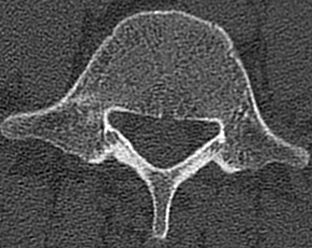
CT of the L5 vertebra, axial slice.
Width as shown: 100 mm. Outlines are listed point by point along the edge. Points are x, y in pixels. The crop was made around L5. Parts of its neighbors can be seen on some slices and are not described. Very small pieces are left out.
The vertebral body of L5 is at outline 149,8 185,11 223,28 256,99 217,121 162,119 111,112 73,82 112,25.
Position of the right pedicle of L5: outline 75,83 113,112 106,117 110,127 60,120 57,117 55,104.
The left pedicle of L5 is at outline 255,99 269,130 266,145 215,142 215,121.
Right transverse process of L5: outline 54,105 57,119 53,132 25,140 14,140 0,133 2,122 12,113.
Left transverse process of L5: outline 267,134 301,146 309,155 309,163 305,167 296,167 269,157 264,147.
The right lamina and pars region of L5 is at outline 56,119 118,129 148,161 161,165 161,184 145,184 136,172 114,159 83,162 49,145 49,141 41,142 36,136 52,132.
The left lamina and pars region of L5 is at outline 213,139 216,142 264,146 267,154 276,162 260,169 235,171 211,163 203,166 183,184 161,184 161,164 175,162.
The spinous process of L5 is at outline 153,199 174,205 169,210 168,235 162,240 152,238.
Parts of L5 on this slice: the vertebral body, both pedicles, both transverse processes, both laminae with the pars regions and the spinous process.